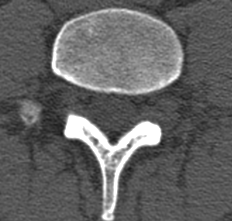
Lumbar spine CT, cropped around L4, transverse slice.
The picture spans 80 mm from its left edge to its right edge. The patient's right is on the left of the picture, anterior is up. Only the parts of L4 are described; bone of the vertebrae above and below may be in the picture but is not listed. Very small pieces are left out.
Findings: The slice cuts L4 through the vertebral body, the right transverse process, the right lamina and pars region, the left lamina and the spinous process.